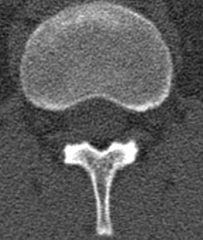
CT of the L1 vertebra, transverse slice.
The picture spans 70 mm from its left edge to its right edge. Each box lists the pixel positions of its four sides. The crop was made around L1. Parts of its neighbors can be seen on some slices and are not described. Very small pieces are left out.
The vertebral body of L1 is at box left=18, top=1, right=174, bottom=112.
Right lamina of L1: box left=62, top=140, right=101, bottom=170.
Position of the left lamina of L1: box left=101, top=139, right=139, bottom=172.
Spinous process of L1: box left=86, top=169, right=116, bottom=237.
Of L1, the slice shows the vertebral body, both laminae and the spinous process.